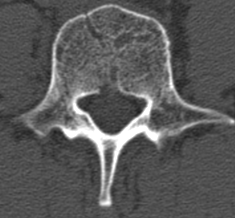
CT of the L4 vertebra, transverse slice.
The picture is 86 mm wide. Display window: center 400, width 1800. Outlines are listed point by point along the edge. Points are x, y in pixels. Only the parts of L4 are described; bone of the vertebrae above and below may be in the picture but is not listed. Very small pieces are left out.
The slice cuts L4 through the vertebral body, both pedicles, both transverse processes, both laminae with the pars regions and the spinous process. The interpedicular distance on this slice is about 24 mm.
Vertebral body of L4: outline (109, 1) (164, 25) (175, 85) (141, 98) (85, 98) (49, 79) (51, 42) (61, 24).
The right pedicle of L4 is at outline (50, 79) (79, 94) (83, 94) (85, 97) (78, 102) (82, 110) (43, 112) (40, 102) (48, 89).
Position of the left pedicle of L4: outline (170, 85) (175, 85) (183, 98) (182, 110) (163, 114) (144, 113) (143, 107) (146, 103) (138, 97).
The right transverse process of L4 is at outline (40, 104) (43, 111) (41, 122) (32, 129) (22, 123) (20, 116).
Position of the left transverse process of L4: outline (183, 99) (197, 106) (224, 111) (234, 118) (234, 124) (198, 125) (187, 129) (182, 110).
Position of the right lamina and pars region of L4: outline (65, 110) (87, 111) (105, 132) (110, 133) (110, 156) (99, 157) (93, 145) (86, 139) (69, 141) (58, 130) (54, 130) (45, 138) (38, 138) (33, 129) (41, 121) (42, 113).
Left lamina and pars region of L4: outline (176, 110) (183, 110) (187, 128) (184, 133) (164, 139) (160, 147) (141, 135) (127, 145) (119, 158) (110, 156) (110, 134) (117, 132) (130, 119) (142, 111) (162, 114).
Spinous process of L4: outline (100, 156) (115, 156) (119, 160) (111, 191) (113, 205) (110, 208) (99, 208) (97, 204).